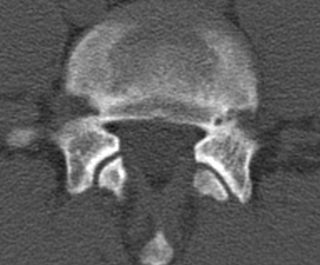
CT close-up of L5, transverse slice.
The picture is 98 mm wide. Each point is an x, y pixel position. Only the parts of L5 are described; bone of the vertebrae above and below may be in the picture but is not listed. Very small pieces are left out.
Findings: Of L5, the slice shows the vertebral body, both pedicles, the right transverse process, both superior articular processes and both laminae with the pars regions.
Vertebral body of L5: (134, 67).
The right pedicle of L5 is at (96, 120).
The left pedicle of L5 is at (232, 130).
Right transverse process of L5: (18, 137).
Position of the right superior articular process of L5: (84, 152).
Position of the left superior articular process of L5: (232, 164).
The right lamina and pars region of L5 is at (62, 142).
Left lamina and pars region of L5: (250, 147).